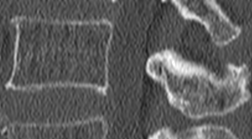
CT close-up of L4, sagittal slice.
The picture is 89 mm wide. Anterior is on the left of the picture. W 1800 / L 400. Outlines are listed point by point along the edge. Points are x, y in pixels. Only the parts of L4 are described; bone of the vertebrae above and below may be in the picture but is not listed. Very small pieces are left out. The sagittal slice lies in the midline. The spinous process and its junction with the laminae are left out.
Of L4, the slice shows the vertebral body. Midline anteroposterior diameter of the bony canal: about 12 mm.
{"vertebral body of L4": "outline 14,16 115,16 109,73 114,92 106,96 88,90 5,90 13,69 16,35 9,19"}